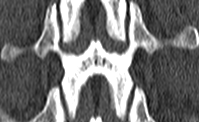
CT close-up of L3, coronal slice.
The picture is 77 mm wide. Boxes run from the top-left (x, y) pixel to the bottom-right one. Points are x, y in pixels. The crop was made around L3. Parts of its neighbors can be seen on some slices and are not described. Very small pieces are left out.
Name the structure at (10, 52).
The right transverse process of L3.
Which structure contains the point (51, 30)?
The right superior articular process of L3.
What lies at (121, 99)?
The left inferior articular process of L3.
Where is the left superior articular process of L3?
Box (129, 4) to (145, 41).
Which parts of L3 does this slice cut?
Both transverse processes, both superior articular processes, both laminae with the pars regions and both inferior articular processes.